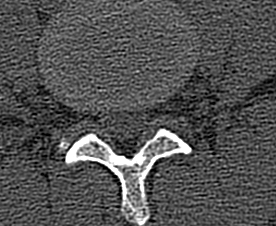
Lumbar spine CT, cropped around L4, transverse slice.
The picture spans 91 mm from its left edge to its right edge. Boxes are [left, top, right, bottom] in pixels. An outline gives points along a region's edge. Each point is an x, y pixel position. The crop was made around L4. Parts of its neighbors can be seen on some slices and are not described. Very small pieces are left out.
Right lamina of L4: box [85, 137, 134, 171].
Left lamina of L4: box [133, 128, 182, 170].
Position of the right inferior articular process of L4: box [64, 133, 97, 166].
Position of the left inferior articular process of L4: outline 171,133 178,135 180,137 181,141 186,146 187,151 185,154 182,154 179,151 179,143 175,140 174,137.
The spinous process of L4 is at box [112, 169, 150, 225].
The slice cuts L4 through both laminae, both inferior articular processes and the spinous process.